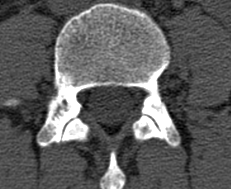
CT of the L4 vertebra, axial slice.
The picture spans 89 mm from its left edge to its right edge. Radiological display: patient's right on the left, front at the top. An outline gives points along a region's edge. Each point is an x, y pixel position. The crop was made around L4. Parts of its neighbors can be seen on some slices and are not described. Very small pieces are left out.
Findings: The slice cuts L4 through the vertebral body, both pedicles, the right transverse process, both superior articular processes and the right lamina and pars region.
The vertebral body of L4 is at outline (100, 2) (141, 10) (164, 32) (171, 60) (157, 81) (142, 88) (85, 89) (54, 73) (59, 31) (73, 15).
Right pedicle of L4: outline (55, 75) (68, 77) (85, 88) (74, 99) (53, 99) (57, 91) (54, 86).
Left pedicle of L4: outline (153, 81) (158, 82) (161, 99) (150, 99) (142, 88).
Right transverse process of L4: outline (7, 99) (18, 99) (21, 104) (8, 108) (2, 105).
The right superior articular process of L4 is at outline (68, 100) (77, 100) (81, 104) (79, 116) (66, 125) (60, 143) (55, 143) (48, 147) (39, 147) (35, 138) (49, 112) (60, 101).
The left superior articular process of L4 is at outline (146, 97) (155, 99) (167, 107) (172, 120) (180, 132) (181, 145) (179, 147) (171, 147) (161, 139) (161, 133) (156, 123) (147, 115) (142, 114) (142, 104).
Position of the right lamina and pars region of L4: outline (74, 98) (77, 100) (61, 101) (53, 108) (48, 114) (48, 103) (51, 100) (53, 99) (73, 99).